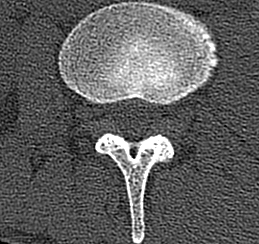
CT of the L3 vertebra, axial slice.
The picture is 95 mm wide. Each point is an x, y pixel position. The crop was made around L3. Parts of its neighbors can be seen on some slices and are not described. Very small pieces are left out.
The vertebral body of L3 is at (128, 50).
Right lamina of L3: (114, 146).
Left lamina of L3: (158, 148).
Position of the spinous process of L3: (135, 181).
Of L3, the slice shows the vertebral body, both laminae and the spinous process.